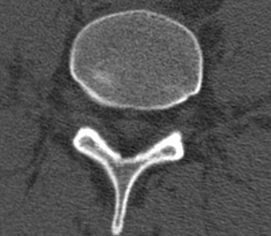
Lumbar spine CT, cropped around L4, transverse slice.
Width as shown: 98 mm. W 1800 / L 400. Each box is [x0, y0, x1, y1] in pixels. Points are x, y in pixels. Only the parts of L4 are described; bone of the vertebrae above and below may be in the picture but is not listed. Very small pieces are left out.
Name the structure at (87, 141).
The right lamina of L4.
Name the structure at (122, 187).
The spinous process of L4.
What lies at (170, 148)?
The left lamina of L4.
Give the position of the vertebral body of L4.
Box [68, 8, 204, 114].